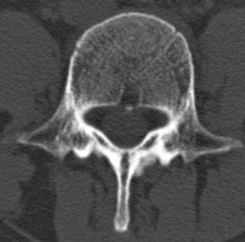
CT close-up of L4, axial slice.
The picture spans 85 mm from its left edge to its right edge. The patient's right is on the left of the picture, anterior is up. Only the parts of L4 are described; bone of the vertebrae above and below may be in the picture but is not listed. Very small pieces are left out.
Parts of L4 on this slice: the vertebral body, both pedicles, both transverse processes, both laminae with the pars regions and the spinous process. On this slice the right pedicle is about 11 mm wide and the left pedicle about 11 mm.